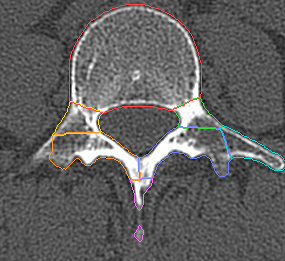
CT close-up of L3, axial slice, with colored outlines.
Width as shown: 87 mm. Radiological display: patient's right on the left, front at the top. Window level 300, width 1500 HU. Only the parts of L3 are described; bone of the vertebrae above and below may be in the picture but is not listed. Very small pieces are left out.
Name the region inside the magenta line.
The spinous process of L3.
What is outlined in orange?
The right lamina and pars region of L3.
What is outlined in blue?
The left lamina and pars region of L3.
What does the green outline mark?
The left pedicle of L3.
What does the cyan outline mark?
The left transverse process of L3.
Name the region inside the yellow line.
The right pedicle of L3.
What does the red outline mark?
The vertebral body of L3.